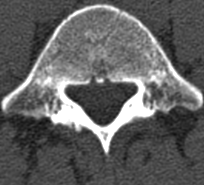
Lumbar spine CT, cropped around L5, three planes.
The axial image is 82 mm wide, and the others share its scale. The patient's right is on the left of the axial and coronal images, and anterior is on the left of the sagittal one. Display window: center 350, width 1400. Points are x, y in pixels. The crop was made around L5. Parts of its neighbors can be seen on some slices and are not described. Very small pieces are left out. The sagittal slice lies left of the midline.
Image 1, axial, parts of L5: vertebral body of L5 at (99, 44); right pedicle of L5 at (37, 83); left pedicle of L5 at (166, 80); right transverse process of L5 at (16, 103); left transverse process of L5 at (190, 97); right lamina and pars region of L5 at (60, 109); left lamina and pars region of L5 at (141, 105); spinous process of L5 at (105, 140).
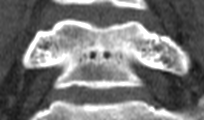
Image 2, coronal, parts of L5: vertebral body of L5 at (98, 58); right pedicle of L5 at (41, 53); left pedicle of L5 at (161, 53); left transverse process of L5 at (187, 62).
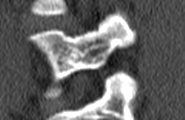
Image 3, sagittal, parts of L5: vertebral body of L5 at (55, 45); left pedicle of L5 at (83, 45); left superior articular process of L5 at (117, 26); left lamina and pars region of L5 at (103, 50).
- The bony canal measures about 16 mm from front to back in the midline.